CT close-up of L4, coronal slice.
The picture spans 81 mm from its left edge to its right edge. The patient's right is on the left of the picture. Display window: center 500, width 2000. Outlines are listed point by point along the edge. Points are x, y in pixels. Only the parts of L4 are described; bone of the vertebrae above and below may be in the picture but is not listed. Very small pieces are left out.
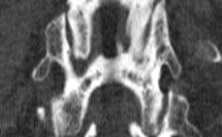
Of L4, the slice shows the left transverse process, both superior articular processes, both laminae with the pars regions and both inferior articular processes.
Position of the left transverse process of L4: outline (203, 37) (210, 37) (219, 46) (221, 62) (218, 65) (198, 62) (193, 59) (192, 45) (194, 41).
Position of the right superior articular process of L4: outline (59, 13) (66, 14) (71, 56) (49, 56) (45, 53) (44, 28).
The left superior articular process of L4 is at outline (159, 0) (165, 0) (168, 12) (170, 32) (168, 51) (157, 56) (135, 56) (129, 49) (138, 50) (145, 41) (150, 11).
The right lamina and pars region of L4 is at outline (44, 53) (50, 56) (71, 56) (79, 74) (84, 71) (88, 61) (96, 54) (103, 53) (108, 57) (108, 83) (93, 93) (87, 113) (73, 95) (63, 92) (64, 75) (55, 63) (52, 65) (43, 81) (32, 80) (31, 72).
Left lamina and pars region of L4: outline (170, 40) (179, 57) (185, 61) (185, 70) (180, 78) (173, 78) (165, 67) (160, 81) (161, 89) (147, 95) (139, 105) (128, 89) (118, 83) (108, 83) (108, 58) (116, 55) (117, 42) (136, 56) (156, 56) (166, 53).
Right inferior articular process of L4: outline (62, 90) (74, 95) (87, 116) (77, 133) (65, 133) (57, 136) (53, 131) (51, 101).
Position of the left inferior articular process of L4: outline (162, 87) (165, 103) (154, 135) (141, 120) (139, 105) (146, 95).